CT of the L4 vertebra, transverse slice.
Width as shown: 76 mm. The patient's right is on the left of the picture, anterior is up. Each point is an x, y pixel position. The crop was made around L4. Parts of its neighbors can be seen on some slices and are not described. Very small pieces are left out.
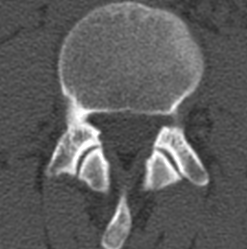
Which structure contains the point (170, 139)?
The left superior articular process of L4.
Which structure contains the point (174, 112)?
The left pedicle of L4.
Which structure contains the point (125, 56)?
The vertebral body of L4.
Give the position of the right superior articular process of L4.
(64, 160).
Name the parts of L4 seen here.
The vertebral body, both pedicles and both superior articular processes.